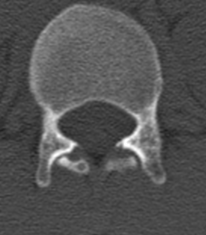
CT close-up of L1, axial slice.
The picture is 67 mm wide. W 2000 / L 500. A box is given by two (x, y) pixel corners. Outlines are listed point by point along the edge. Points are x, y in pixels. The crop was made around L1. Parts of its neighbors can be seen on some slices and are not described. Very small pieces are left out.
Findings: Parts of L1 on this slice: the vertebral body, both pedicles, both superior articular processes and the left lamina and pars region.
Position of the vertebral body of L1: box (28, 3)-(163, 116).
The right pedicle of L1 is at box (42, 110)-(62, 126).
Left pedicle of L1: box (128, 104)-(159, 128).
Position of the right superior articular process of L1: box (34, 128)-(78, 188).
Position of the left superior articular process of L1: box (119, 128)-(168, 186).
The left lamina and pars region of L1 is at outline (141, 125) (147, 125) (149, 127) (156, 127) (157, 128) (159, 127) (159, 129) (162, 133) (162, 138) (163, 139) (163, 142) (162, 143) (162, 148) (160, 148) (160, 146) (153, 138) (152, 135) (147, 130) (145, 130) (143, 128) (137, 128) (135, 129) (137, 126) (139, 127).